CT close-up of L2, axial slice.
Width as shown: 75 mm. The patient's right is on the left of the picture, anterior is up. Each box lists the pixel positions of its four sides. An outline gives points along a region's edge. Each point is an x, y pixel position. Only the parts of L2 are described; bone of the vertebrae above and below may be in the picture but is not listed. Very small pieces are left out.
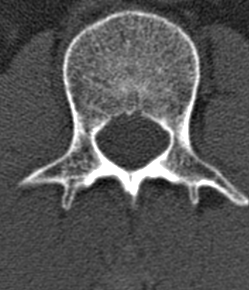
- Parts of L2 on this slice: the vertebral body, both pedicles, both transverse processes, the right superior articular process and both laminae with the pars regions.
- The interpedicular distance on this slice is about 21 mm.
The vertebral body of L2 is at box left=60, top=10, right=200, bottom=129.
Right pedicle of L2: box left=65, top=121, right=103, bottom=155.
The left pedicle of L2 is at box left=162, top=124, right=195, bottom=155.
The right transverse process of L2 is at box left=19, top=158, right=60, bottom=186.
Left transverse process of L2: outline (200, 159) (217, 166) (248, 197) (248, 205) (233, 205) (219, 192) (205, 186) (200, 172).
Right superior articular process of L2: box left=60, top=190, right=78, bottom=210.
The right lamina and pars region of L2 is at box left=57, top=154, right=130, bottom=199.
Position of the left lamina and pars region of L2: box left=128, top=154, right=205, bottom=206.